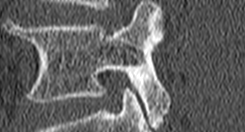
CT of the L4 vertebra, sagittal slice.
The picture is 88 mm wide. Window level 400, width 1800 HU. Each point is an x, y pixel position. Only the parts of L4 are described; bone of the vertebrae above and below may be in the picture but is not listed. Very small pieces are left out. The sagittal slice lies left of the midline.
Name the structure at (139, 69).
The left lamina and pars region of L4.
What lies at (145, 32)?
The left superior articular process of L4.
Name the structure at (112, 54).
The left pedicle of L4.
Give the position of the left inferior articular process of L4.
(156, 105).